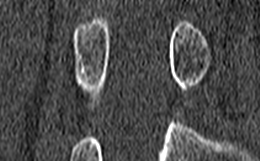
CT close-up of L1, coronal slice.
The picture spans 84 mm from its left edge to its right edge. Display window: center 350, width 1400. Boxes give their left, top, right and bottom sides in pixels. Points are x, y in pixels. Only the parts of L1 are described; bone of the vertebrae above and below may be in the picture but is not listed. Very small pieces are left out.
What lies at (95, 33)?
The vertebral body of L1.
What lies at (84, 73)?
The right pedicle of L1.
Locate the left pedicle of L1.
Box left=169, top=26, right=212, bottom=90.
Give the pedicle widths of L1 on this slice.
On this slice the right pedicle is about 11 mm wide and the left pedicle about 14 mm.